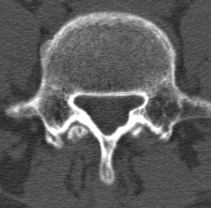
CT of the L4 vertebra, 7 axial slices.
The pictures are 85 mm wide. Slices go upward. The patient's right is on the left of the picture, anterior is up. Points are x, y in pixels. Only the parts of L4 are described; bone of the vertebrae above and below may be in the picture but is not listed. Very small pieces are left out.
Image 1, axial, parts of L4: right inferior articular process of L4 at (76, 132); left inferior articular process of L4 at (137, 131).
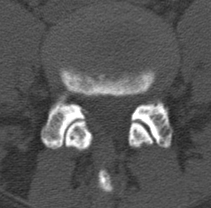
Image 2, axial, parts of L4: right lamina of L4 at (88, 137); right inferior articular process of L4 at (74, 135); left inferior articular process of L4 at (138, 134); spinous process of L4 at (105, 182).
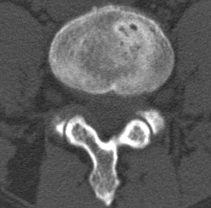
Image 3, axial, parts of L4: vertebral body of L4 at (114, 49); right lamina of L4 at (84, 136); left lamina of L4 at (129, 136); right inferior articular process of L4 at (68, 129); left inferior articular process of L4 at (145, 131); spinous process of L4 at (103, 179).
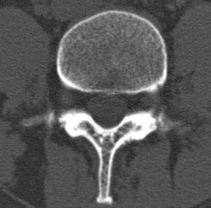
Image 4, axial, parts of L4: vertebral body of L4 at (114, 52); left transverse process of L4 at (184, 126); right lamina of L4 at (77, 123); left lamina and pars region of L4 at (134, 126); spinous process of L4 at (105, 156).
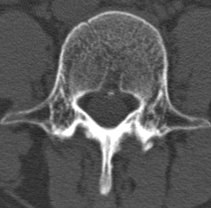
Image 5, axial, parts of L4: vertebral body of L4 at (114, 51); right pedicle of L4 at (61, 97); left pedicle of L4 at (158, 101); right transverse process of L4 at (33, 116); left transverse process of L4 at (182, 122); right lamina and pars region of L4 at (62, 124); left lamina and pars region of L4 at (145, 126); spinous process of L4 at (105, 180).
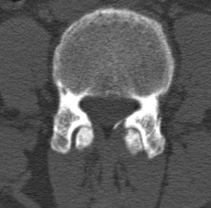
Image 6, axial, parts of L4: vertebral body of L4 at (111, 51); right pedicle of L4 at (66, 100); left pedicle of L4 at (151, 104); right superior articular process of L4 at (64, 127); left superior articular process of L4 at (153, 141); right lamina and pars region of L4 at (58, 112); left lamina and pars region of L4 at (155, 116).
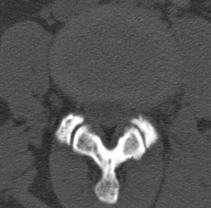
Image 7, axial, parts of L4: right superior articular process of L4 at (63, 134); left superior articular process of L4 at (150, 133).
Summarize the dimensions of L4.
Widths on image 6: right pedicle about 9 mm, left pedicle about 8 mm. On image 6 the pedicles lie about 24 mm apart. The bony canal measures about 13 mm from front to back in the midline. The vertebral body measures about 45 mm across at its waist and 35 mm from front to back.